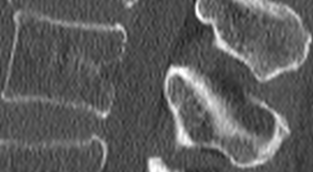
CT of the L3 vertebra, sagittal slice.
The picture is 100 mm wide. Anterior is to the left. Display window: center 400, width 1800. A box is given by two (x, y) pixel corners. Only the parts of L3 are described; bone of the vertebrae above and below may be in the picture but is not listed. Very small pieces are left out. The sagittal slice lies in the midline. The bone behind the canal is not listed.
Findings: Of L3, the slice shows the vertebral body. Body height: about 32 mm anterior, 29 mm central, 31 mm posterior. The bony canal measures about 14 mm from front to back in the midline.
Position of the vertebral body of L3: box (0, 8)-(130, 121).